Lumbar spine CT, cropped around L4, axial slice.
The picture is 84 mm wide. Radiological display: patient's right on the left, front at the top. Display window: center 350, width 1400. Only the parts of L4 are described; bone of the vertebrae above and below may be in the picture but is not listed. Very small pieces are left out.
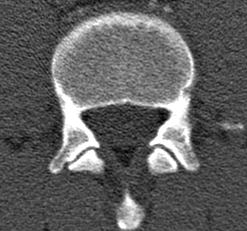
- Parts of L4 on this slice: the vertebral body, both pedicles, the left transverse process, both superior articular processes and the left lamina and pars region.